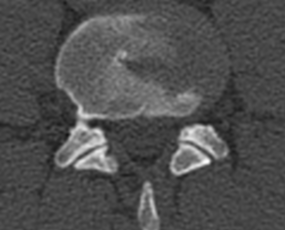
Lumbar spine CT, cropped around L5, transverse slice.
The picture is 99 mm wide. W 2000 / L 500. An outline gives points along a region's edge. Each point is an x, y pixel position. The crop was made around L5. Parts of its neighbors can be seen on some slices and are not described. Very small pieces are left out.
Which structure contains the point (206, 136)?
The left superior articular process of L5.
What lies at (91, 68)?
The vertebral body of L5.
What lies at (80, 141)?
The right superior articular process of L5.
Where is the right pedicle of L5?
Outline 76,107 80,107 85,112 92,114 96,117 92,124 95,128 71,128 73,125 73,118 76,114.